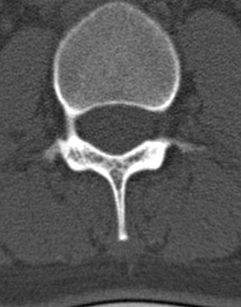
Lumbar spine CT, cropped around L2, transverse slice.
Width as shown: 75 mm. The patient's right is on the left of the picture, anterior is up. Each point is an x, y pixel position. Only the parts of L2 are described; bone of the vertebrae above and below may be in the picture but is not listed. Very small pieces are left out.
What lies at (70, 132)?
The right pedicle of L2.
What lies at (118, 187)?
The spinous process of L2.
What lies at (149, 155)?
The left lamina of L2.
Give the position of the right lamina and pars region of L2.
(79, 155).